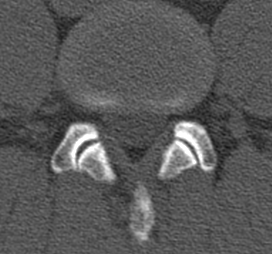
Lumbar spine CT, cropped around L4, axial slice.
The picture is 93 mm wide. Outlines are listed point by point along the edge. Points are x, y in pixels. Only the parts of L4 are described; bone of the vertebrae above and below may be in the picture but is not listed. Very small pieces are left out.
The slice cuts L4 through both laminae, both inferior articular processes and the spinous process.
Position of the right lamina of L4: outline (105, 151) (116, 176) (116, 181) (113, 183) (94, 180) (103, 167) (106, 159).
Position of the left lamina of L4: outline (168, 147) (180, 174) (175, 178) (161, 180) (158, 170) (163, 159) (163, 152).
Right inferior articular process of L4: outline (98, 141) (104, 144) (106, 160) (100, 173) (92, 178) (78, 170) (78, 157) (88, 145).
The left inferior articular process of L4 is at outline (175, 138) (186, 143) (196, 157) (196, 166) (180, 174) (167, 148).
Position of the spinous process of L4: outline (140, 187) (149, 193) (156, 215) (156, 223) (149, 239) (141, 243) (134, 238) (129, 230) (134, 193).